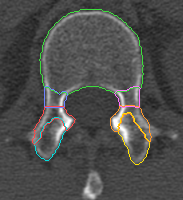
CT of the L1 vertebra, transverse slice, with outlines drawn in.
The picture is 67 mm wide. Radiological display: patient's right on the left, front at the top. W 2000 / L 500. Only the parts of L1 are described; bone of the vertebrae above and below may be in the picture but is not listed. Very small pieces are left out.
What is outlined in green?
The vertebral body of L1.
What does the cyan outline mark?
The right superior articular process of L1.
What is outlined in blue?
The right pedicle of L1.
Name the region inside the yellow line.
The left superior articular process of L1.
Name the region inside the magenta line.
The left pedicle of L1.
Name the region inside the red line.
The right lamina and pars region of L1.
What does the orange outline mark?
The left lamina and pars region of L1.